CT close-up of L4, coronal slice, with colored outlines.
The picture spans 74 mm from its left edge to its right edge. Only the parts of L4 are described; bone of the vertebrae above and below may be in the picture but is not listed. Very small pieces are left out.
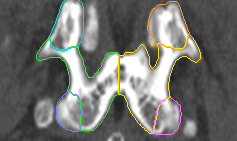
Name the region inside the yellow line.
The left lamina and pars region of L4.
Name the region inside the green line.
The right lamina and pars region of L4.
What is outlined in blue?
The right inferior articular process of L4.
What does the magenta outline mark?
The left inferior articular process of L4.
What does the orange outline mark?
The left superior articular process of L4.
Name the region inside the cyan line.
The right superior articular process of L4.